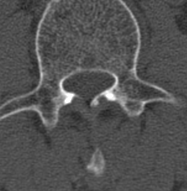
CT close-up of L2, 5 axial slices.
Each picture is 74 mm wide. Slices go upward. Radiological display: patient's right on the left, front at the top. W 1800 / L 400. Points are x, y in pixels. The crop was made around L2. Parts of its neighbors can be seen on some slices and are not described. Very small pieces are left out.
Image 1, axial, parts of L2: spinous process of L2 at (97, 164).
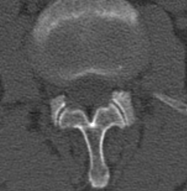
Image 2, axial, parts of L2: right lamina of L2 at (77, 119); left lamina of L2 at (104, 119); right inferior articular process of L2 at (63, 115); left inferior articular process of L2 at (114, 109); spinous process of L2 at (98, 175).
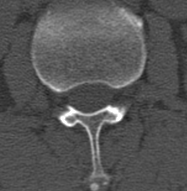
Image 3, axial, parts of L2: vertebral body of L2 at (81, 44); right lamina of L2 at (72, 116); left lamina of L2 at (110, 114); spinous process of L2 at (98, 177).
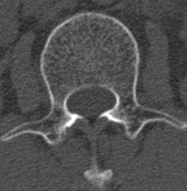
Image 4, axial, parts of L2: vertebral body of L2 at (90, 49); right pedicle of L2 at (56, 101); left pedicle of L2 at (126, 96); right transverse process of L2 at (29, 127); left transverse process of L2 at (151, 115); right superior articular process of L2 at (56, 139); left superior articular process of L2 at (131, 133); right lamina and pars region of L2 at (52, 122); left lamina and pars region of L2 at (122, 114).
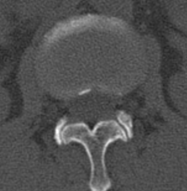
Image 5, axial, parts of L2: vertebral body of L2 at (61, 30); right superior articular process of L2 at (61, 124); left superior articular process of L2 at (126, 120).
Summary: Widths on image 4: right pedicle about 8 mm, left pedicle about 9 mm. On image 4 the pedicles lie about 19 mm apart. The bony canal measures about 11 mm from front to back in the midline. The vertebral body measures about 40 mm across at its waist and 30 mm from front to back.